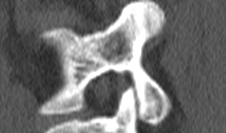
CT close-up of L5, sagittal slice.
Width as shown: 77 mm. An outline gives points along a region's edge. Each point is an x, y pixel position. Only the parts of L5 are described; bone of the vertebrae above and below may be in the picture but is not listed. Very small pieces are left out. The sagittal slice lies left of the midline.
Vertebral body of L5: outline (56, 28) (69, 29) (86, 37) (83, 42) (91, 53) (91, 73) (96, 77) (86, 87) (86, 107) (83, 111) (41, 117) (35, 115) (36, 106) (59, 91) (62, 73) (57, 69) (60, 61) (55, 59) (55, 54) (43, 44) (44, 36) (40, 32).
Left pedicle of L5: outline (109, 25) (113, 26) (111, 33) (116, 43) (115, 59) (110, 73) (96, 77) (91, 74) (91, 54) (83, 42) (86, 39) (83, 35) (102, 31).
Left superior articular process of L5: outline (133, 0) (151, 0) (166, 12) (160, 34) (156, 38) (153, 32) (146, 43) (124, 43) (120, 34) (111, 34) (110, 23).
Left lamina and pars region of L5: outline (114, 34) (121, 34) (125, 43) (147, 42) (146, 54) (143, 56) (146, 64) (142, 66) (170, 94) (175, 109) (167, 116) (167, 109) (160, 101) (161, 93) (158, 90) (134, 87) (134, 82) (126, 74) (110, 73) (115, 58) (116, 44) (112, 39).
Left inferior articular process of L5: outline (134, 87) (146, 87) (161, 92) (160, 100) (165, 103) (167, 108) (166, 120) (156, 126) (146, 125) (140, 121).
- Parts of L5 on this slice: the vertebral body, the left pedicle, the left superior articular process, the left lamina and pars region and the left inferior articular process.